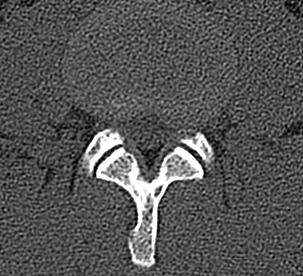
Lumbar spine CT, cropped around L3, transverse slice.
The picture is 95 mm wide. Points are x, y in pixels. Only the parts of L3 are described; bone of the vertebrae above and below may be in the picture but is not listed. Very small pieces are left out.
Findings: Of L3, the slice shows both laminae, both inferior articular processes and the spinous process.
Position of the right lamina of L3: (127, 176).
Position of the left lamina of L3: (172, 169).
Position of the right inferior articular process of L3: (105, 170).
Left inferior articular process of L3: (194, 169).
Spinous process of L3: (141, 242).